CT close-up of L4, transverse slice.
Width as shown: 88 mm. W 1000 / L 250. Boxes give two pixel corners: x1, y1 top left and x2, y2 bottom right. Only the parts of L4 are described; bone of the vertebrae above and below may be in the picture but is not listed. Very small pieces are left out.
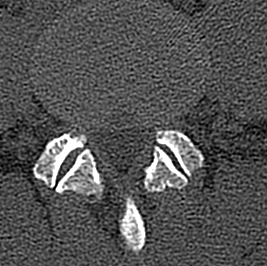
The slice cuts L4 through both laminae, both inferior articular processes and the spinous process.
Right lamina of L4: box x1=77 y1=160 x2=103 y2=199.
The left lamina of L4 is at box x1=143 y1=161 x2=173 y2=193.
The right inferior articular process of L4 is at box x1=55 y1=149 x2=94 y2=193.
The left inferior articular process of L4 is at box x1=153 y1=146 x2=188 y2=189.
Spinous process of L4: box x1=119 y1=207 x2=146 y2=252.